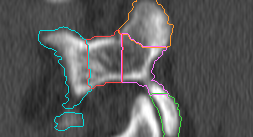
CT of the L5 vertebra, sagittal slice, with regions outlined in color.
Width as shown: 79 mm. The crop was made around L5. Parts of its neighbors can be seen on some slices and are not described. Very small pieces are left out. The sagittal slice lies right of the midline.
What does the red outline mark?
The right pedicle of L5.
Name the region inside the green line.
The right inferior articular process of L5.
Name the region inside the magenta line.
The right lamina and pars region of L5.
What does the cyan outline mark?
The vertebral body of L5.
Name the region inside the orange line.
The right superior articular process of L5.